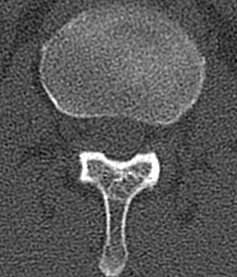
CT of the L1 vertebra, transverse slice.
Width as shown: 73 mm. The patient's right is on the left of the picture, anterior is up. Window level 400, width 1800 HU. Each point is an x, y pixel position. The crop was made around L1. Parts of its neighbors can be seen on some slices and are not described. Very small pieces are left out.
The slice cuts L1 through the vertebral body, both laminae and the spinous process.
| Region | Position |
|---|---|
| vertebral body of L1 | (125, 61) |
| right lamina of L1 | (94, 167) |
| left lamina of L1 | (144, 170) |
| spinous process of L1 | (113, 260) |